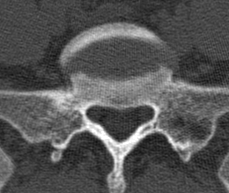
Lumbar spine CT, cropped around L5, 7 transverse slices.
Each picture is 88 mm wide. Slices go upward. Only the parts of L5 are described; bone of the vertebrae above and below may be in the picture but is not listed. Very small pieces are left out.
Image 1, axial, parts of L5: the vertebral body.
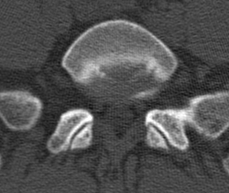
Image 2, axial, parts of L5: the vertebral body and both inferior articular processes.
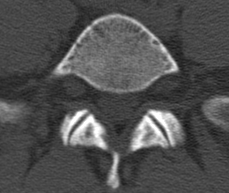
Image 3, axial, parts of L5: the vertebral body, the right pedicle, the right lamina and pars region, the left lamina, both inferior articular processes and the spinous process.
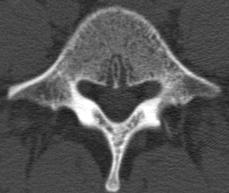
Image 4, axial, parts of L5: the vertebral body, both pedicles, both transverse processes, both laminae with the pars regions and the spinous process.
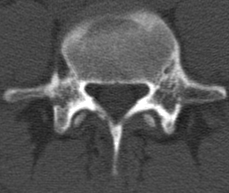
Image 5, axial, parts of L5: the vertebral body, both pedicles, both transverse processes, both superior articular processes, both laminae with the pars regions and the spinous process.
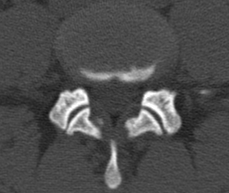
Image 6, axial, parts of L5: the vertebral body, the left transverse process and both superior articular processes.
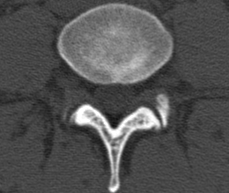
Image 7, axial, parts of L5: the left superior articular process.
The bony canal measures about 13 mm from front to back in the midline. The body is about 49 mm wide and 30 mm deep at mid-height.